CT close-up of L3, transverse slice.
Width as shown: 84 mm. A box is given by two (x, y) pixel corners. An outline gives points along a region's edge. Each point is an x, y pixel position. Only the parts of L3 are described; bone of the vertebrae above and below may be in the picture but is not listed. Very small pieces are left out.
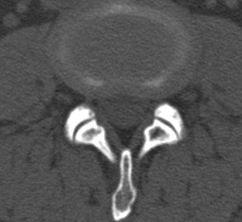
Parts of L3 on this slice: both laminae, both inferior articular processes and the spinous process.
Right lamina of L3: outline (99, 124) (106, 130) (107, 139) (113, 152) (119, 157) (124, 149) (124, 162) (109, 161) (89, 144).
Left lamina of L3, in 2 parts: box (124, 148)-(133, 162); box (138, 125)-(160, 158).
The right inferior articular process of L3 is at box (72, 120)-(99, 145).
Position of the left inferior articular process of L3: box (150, 120)-(179, 145).
The spinous process of L3 is at box (111, 161)-(137, 221).